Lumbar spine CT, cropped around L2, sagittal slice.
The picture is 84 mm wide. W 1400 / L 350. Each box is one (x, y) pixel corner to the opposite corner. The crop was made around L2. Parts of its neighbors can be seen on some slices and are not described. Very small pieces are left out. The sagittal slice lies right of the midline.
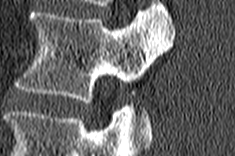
{"vertebral body of L2": "box (13, 9) to (113, 105)", "right pedicle of L2": "box (99, 28) to (122, 78)", "right superior articular process of L2": "box (127, 0) to (177, 60)", "right lamina and pars region of L2": "box (121, 26) to (155, 83)", "right inferior articular process of L2": "box (138, 109) to (153, 148)"}
Of L2, the slice shows the vertebral body, the right pedicle, the right superior articular process, the right lamina and pars region and the right inferior articular process.